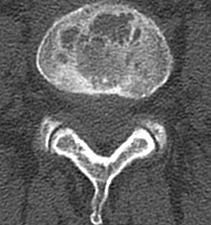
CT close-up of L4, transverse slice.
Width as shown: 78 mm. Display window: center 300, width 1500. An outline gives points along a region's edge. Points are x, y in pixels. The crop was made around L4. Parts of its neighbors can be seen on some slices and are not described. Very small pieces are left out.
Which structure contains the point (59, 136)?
The right inferior articular process of L4.
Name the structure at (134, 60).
The vertebral body of L4.
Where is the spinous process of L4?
Outline (93, 177) (114, 177) (102, 214) (101, 224) (93, 224) (90, 222) (90, 201) (93, 194) (90, 178).
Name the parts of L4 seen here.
The vertebral body, both laminae, both inferior articular processes and the spinous process.